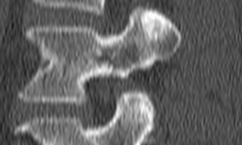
Lumbar spine CT, cropped around L3, sagittal slice.
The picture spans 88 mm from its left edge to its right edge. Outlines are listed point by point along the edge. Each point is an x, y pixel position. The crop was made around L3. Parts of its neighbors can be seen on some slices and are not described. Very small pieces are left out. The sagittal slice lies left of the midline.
- Of L3, the slice shows the vertebral body, the left pedicle, the left superior articular process and the left lamina and pars region.
The vertebral body of L3 is at outline 29,27 94,27 99,32 92,78 86,85 88,100 83,106 22,102 17,96 40,64 37,48 25,37.
The left pedicle of L3 is at outline 114,31 121,32 122,40 118,77 92,78 93,54 99,35 111,35.
Position of the left superior articular process of L3: outline 136,6 162,11 182,32 181,47 169,61 146,60 131,50 123,30.
Left lamina and pars region of L3: outline 121,31 124,31 134,52 139,56 145,56 147,60 155,61 154,66 148,71 138,70 131,73 126,79 118,77 122,42.